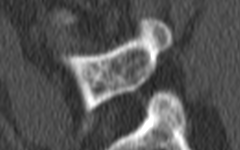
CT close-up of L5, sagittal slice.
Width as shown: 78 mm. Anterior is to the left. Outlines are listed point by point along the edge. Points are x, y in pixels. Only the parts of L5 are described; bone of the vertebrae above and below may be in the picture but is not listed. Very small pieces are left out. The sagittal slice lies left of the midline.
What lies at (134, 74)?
The left lamina and pars region of L5.
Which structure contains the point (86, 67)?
The vertebral body of L5.
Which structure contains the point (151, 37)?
The left superior articular process of L5.
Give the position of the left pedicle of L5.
Outline (120, 45) (118, 60) (121, 85) (116, 92) (117, 97) (104, 106) (98, 106) (101, 74) (100, 62) (95, 54) (104, 54).
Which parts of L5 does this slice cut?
The vertebral body, the left pedicle, the left superior articular process and the left lamina and pars region.